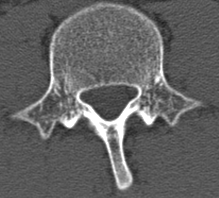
Lumbar spine CT, cropped around L5, three planes.
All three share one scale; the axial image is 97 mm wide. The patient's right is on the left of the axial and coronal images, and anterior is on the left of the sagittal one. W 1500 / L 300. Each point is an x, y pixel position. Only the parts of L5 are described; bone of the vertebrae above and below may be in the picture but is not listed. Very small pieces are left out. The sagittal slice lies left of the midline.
Image 1, axial, parts of L5: vertebral body of L5 at (107, 43); right pedicle of L5 at (54, 95); left pedicle of L5 at (160, 89); right transverse process of L5 at (33, 112); left transverse process of L5 at (184, 101); right lamina and pars region of L5 at (51, 116); left lamina and pars region of L5 at (149, 111); spinous process of L5 at (123, 176).
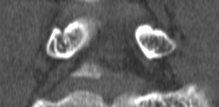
Image 2, coronal, parts of L5: vertebral body of L5 at (84, 25); right pedicle of L5 at (58, 43); left pedicle of L5 at (154, 43).
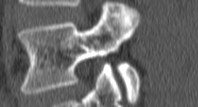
Image 3, sagittal, parts of L5: vertebral body of L5 at (53, 50); left pedicle of L5 at (89, 39); left superior articular process of L5 at (114, 16); left lamina and pars region of L5 at (110, 43); left inferior articular process of L5 at (132, 82).
Midline anteroposterior diameter of the bony canal: about 14 mm.